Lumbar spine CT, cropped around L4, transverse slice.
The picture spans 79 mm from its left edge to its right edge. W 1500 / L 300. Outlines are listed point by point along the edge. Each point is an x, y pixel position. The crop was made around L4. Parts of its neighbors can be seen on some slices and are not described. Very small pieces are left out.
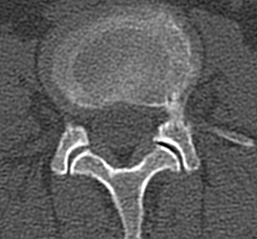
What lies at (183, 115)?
The left pedicle of L4.
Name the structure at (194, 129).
The left lamina and pars region of L4.
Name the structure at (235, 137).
The left transverse process of L4.
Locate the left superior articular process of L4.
Outline 165,122 186,124 201,158 199,170 192,173 185,171 176,148 153,141 158,130 157,126.